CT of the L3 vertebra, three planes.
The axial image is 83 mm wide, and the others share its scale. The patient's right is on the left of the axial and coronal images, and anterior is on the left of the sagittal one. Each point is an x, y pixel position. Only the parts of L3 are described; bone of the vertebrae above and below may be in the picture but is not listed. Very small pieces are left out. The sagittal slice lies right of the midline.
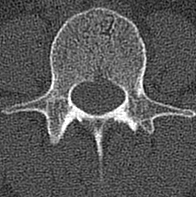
Image 1, axial, parts of L3: vertebral body of L3 at (99, 44); right pedicle of L3 at (57, 92); left pedicle of L3 at (134, 95); right transverse process of L3 at (36, 105); left transverse process of L3 at (159, 109); right superior articular process of L3 at (57, 129); left superior articular process of L3 at (135, 129); right lamina and pars region of L3 at (52, 112); left lamina and pars region of L3 at (142, 115); spinous process of L3 at (98, 137).
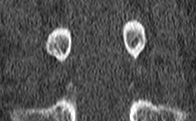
Image 2, coronal, parts of L3: right pedicle of L3 at (58, 44); left pedicle of L3 at (134, 35).
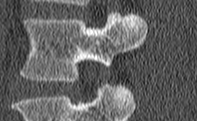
Image 3, sagittal, parts of L3: vertebral body of L3 at (54, 54); right pedicle of L3 at (92, 46); right superior articular process of L3 at (130, 30); right lamina and pars region of L3 at (111, 48).
On image 1 the right pedicle is about 10 mm wide and the left pedicle about 9 mm. On image 1 the pedicles lie about 22 mm apart. The bony canal measures about 14 mm from front to back in the midline.